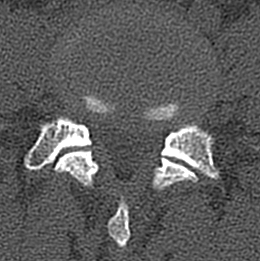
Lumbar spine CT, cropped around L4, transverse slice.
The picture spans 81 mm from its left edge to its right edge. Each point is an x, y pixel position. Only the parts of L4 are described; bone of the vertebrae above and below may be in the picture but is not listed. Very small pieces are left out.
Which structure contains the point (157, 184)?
The left lamina of L4.
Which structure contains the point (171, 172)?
The left inferior articular process of L4.
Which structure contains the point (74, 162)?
The right inferior articular process of L4.
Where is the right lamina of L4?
(88, 178).
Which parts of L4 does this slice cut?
Both laminae, both inferior articular processes and the spinous process.